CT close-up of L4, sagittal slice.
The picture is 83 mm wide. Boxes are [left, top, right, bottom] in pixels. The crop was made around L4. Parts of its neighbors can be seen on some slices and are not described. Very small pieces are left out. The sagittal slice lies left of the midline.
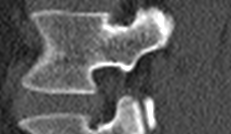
Parts of L4 on this slice: the vertebral body, the left pedicle, the left superior articular process, the left lamina and pars region and the left inferior articular process.
The vertebral body of L4 is at box [18, 10, 123, 95].
The left pedicle of L4 is at box [97, 24, 128, 69].
Position of the left superior articular process of L4: box [131, 6, 173, 50].
Position of the left lamina and pars region of L4: box [116, 23, 156, 71].
Position of the left inferior articular process of L4: box [141, 96, 158, 131].